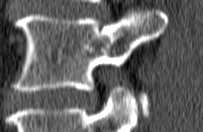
Lumbar spine CT, cropped around L3, sagittal slice.
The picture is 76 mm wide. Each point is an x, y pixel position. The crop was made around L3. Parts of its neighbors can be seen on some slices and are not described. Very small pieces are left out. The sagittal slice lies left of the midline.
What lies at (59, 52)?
The vertebral body of L3.
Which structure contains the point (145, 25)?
The left superior articular process of L3.
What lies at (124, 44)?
The left lamina and pars region of L3.
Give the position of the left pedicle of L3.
(104, 34).